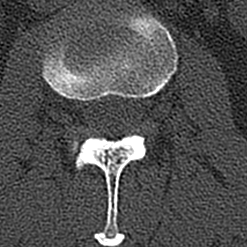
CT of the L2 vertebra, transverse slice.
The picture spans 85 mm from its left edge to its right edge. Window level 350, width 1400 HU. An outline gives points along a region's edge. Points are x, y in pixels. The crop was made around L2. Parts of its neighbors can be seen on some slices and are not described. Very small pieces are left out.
- The slice cuts L2 through the vertebral body, both laminae and the spinous process.
Vertebral body of L2: outline 141,11 164,24 177,44 178,71 160,93 80,102 60,97 43,80 42,60 51,46 110,52 125,37 124,16.
The right lamina of L2 is at outline 88,138 114,141 113,170 103,171 91,164 77,168 76,159 82,143.
The left lamina of L2 is at outline 135,134 145,138 146,157 130,163 124,170 113,170 114,141.
The spinous process of L2 is at outline 119,169 123,171 120,177 117,223 125,239 117,246 106,246 100,245 94,235 103,230 106,222 104,171.